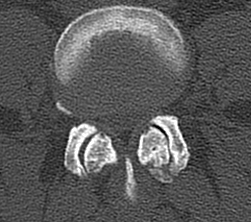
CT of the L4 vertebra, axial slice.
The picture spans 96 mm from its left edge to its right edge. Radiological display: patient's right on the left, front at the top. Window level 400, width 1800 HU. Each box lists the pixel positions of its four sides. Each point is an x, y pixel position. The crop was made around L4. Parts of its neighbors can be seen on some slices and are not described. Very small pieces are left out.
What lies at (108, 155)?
The right lamina of L4.
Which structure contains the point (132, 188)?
The spinous process of L4.
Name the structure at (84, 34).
The vertebral body of L4.
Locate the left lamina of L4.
Box left=136, top=130, right=159, bottom=169.